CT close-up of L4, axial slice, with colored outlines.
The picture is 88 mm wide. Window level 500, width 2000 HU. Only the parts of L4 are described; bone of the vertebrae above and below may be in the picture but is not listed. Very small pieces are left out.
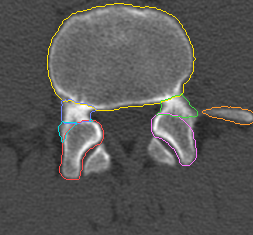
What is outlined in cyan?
The right lamina and pars region of L4.
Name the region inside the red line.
The right superior articular process of L4.
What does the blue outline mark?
The right pedicle of L4.
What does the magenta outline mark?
The left superior articular process of L4.
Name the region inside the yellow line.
The vertebral body of L4.
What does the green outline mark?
The left pedicle of L4.
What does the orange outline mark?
The left transverse process of L4.